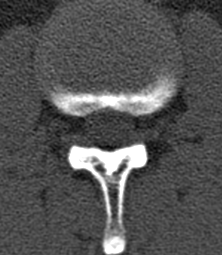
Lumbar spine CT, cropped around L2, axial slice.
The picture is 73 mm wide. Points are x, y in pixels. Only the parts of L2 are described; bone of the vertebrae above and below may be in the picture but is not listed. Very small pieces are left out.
Vertebral body of L2: (156, 96).
Right lamina of L2: (94, 160).
Left lamina of L2: (125, 159).
Spinous process of L2: (113, 189).
Parts of L2 on this slice: the vertebral body, both laminae and the spinous process.